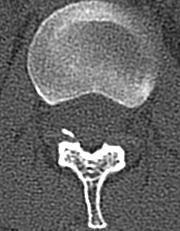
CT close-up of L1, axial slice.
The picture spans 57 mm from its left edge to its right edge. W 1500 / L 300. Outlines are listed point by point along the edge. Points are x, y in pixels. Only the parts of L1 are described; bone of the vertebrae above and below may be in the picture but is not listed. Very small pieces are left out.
Findings: The slice cuts L1 through the vertebral body, both laminae and the spinous process.
The vertebral body of L1 is at outline 90,0 136,13 151,32 159,78 139,108 99,96 49,107 29,82 27,46 41,19, with a gap at outline 116,35 120,39 123,37 126,40 135,42 134,46 137,55 128,66 122,62 121,52 114,50 115,47 124,47 127,45 107,43 109,39 113,41.
Position of the right lamina of L1: outline 63,128 72,131 76,140 91,153 93,176 77,175 72,170 59,166 57,143 69,138 60,132.
Left lamina of L1: outline 104,143 119,145 125,150 126,166 107,177 93,176 91,153.
Position of the spinous process of L1: outline 77,175 106,177 102,188 102,210 107,222 106,229 88,229 83,188.